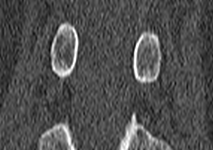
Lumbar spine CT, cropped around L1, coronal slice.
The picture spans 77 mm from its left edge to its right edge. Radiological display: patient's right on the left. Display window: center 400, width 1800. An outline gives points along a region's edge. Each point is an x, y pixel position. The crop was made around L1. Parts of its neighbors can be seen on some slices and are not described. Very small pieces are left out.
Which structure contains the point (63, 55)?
The right pedicle of L1.
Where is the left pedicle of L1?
Outline (142, 31) (158, 35) (163, 53) (160, 76) (150, 86) (137, 82) (132, 71) (134, 47).
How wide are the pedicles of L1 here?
On this slice the right pedicle is about 10 mm wide and the left pedicle about 11 mm.